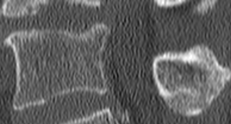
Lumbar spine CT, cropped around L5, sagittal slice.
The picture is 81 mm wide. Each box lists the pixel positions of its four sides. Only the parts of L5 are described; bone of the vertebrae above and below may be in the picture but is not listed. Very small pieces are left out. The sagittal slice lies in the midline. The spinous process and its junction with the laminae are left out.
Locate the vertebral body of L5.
Box left=2, top=22, right=112, bottom=112.
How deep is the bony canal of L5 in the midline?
The bony canal measures about 17 mm from front to back in the midline.